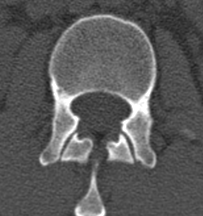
Lumbar spine CT, cropped around L2, axial slice.
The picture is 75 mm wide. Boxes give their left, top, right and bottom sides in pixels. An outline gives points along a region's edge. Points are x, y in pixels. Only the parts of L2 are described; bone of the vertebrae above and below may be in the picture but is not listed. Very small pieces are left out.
{"vertebral body of L2": "box left=48, top=13, right=157, bottom=101", "right pedicle of L2": "box left=52, top=95, right=77, bottom=112", "left pedicle of L2": "box left=126, top=97, right=151, bottom=116", "right superior articular process of L2": "box left=38, top=111, right=80, bottom=167", "left superior articular process of L2": "box left=120, top=114, right=157, bottom=169", "left lamina and pars region of L2": "outline (136, 114) (140, 115) (143, 114) (145, 116) (148, 116) (150, 115) (153, 119) (154, 124) (152, 129) (151, 137) (149, 137) (149, 133) (143, 122)"}
Of L2, the slice shows the vertebral body, both pedicles, both superior articular processes and the left lamina and pars region. Width of the left pedicle on this slice: about 8 mm.